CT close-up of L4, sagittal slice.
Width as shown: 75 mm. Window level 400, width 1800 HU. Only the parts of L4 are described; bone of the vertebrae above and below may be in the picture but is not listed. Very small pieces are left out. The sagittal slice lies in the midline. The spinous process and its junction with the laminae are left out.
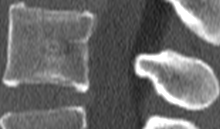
Findings: Parts of L4 on this slice: the vertebral body. Body height: about 30 mm anterior, 25 mm central, 28 mm posterior.